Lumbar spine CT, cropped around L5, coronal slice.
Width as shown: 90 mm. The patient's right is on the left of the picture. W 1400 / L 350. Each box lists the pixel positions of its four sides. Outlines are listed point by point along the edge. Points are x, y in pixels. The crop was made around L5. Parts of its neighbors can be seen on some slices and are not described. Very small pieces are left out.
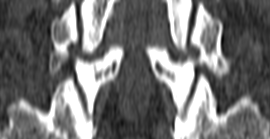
Findings: Of L5, the slice shows the left transverse process, both superior articular processes, both laminae with the pars regions and both inferior articular processes.
The left transverse process of L5 is at box left=249, top=44, right=265, bottom=60.
Right superior articular process of L5: box left=50, top=2, right=79, bottom=54.
Left superior articular process of L5: box left=189, top=2, right=224, bottom=53.
The right lamina and pars region of L5 is at box left=72, top=44, right=126, bottom=90.
The left lamina and pars region of L5 is at box left=146, top=44, right=235, bottom=90.
The right inferior articular process of L5 is at outline (77, 77) (90, 78) (86, 81) (86, 89) (99, 90) (95, 97) (93, 112) (86, 107) (85, 98) (76, 81).
Position of the left inferior articular process of L5: outline (186, 77) (195, 78) (195, 83) (186, 103) (183, 118) (177, 114) (177, 108) (169, 90) (186, 89) (187, 84) (191, 82).